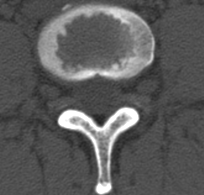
Lumbar spine CT, cropped around L4, axial slice.
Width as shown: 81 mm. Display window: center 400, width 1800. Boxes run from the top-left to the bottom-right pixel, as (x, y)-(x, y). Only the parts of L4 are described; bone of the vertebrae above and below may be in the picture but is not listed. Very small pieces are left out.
Findings: Of L4, the slice shows the vertebral body, both laminae and the spinous process.
Position of the vertebral body of L4: box (36, 0)-(155, 82).
Position of the right lamina of L4: box (56, 107)-(102, 141).
Left lamina of L4: box (101, 105)-(140, 141).
The spinous process of L4 is at box (91, 139)-(117, 194).